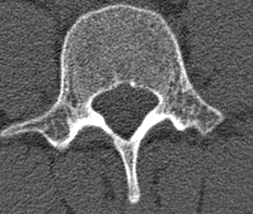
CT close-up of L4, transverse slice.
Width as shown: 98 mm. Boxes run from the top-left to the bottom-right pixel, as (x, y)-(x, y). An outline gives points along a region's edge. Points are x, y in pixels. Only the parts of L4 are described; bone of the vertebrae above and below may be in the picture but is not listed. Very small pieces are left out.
- Parts of L4 on this slice: the vertebral body, both pedicles, both transverse processes, the right superior articular process, both laminae with the pars regions and the spinous process.
- On this slice the pedicles lie about 25 mm apart.
Position of the vertebral body of L4: box (59, 4)-(190, 95).
Position of the right pedicle of L4: box (49, 83)-(99, 116).
Position of the left pedicle of L4: box (153, 81)-(202, 108).
Right transverse process of L4: box (0, 111)-(51, 137).
The left transverse process of L4 is at box (198, 100)-(227, 128).
Right superior articular process of L4: box (55, 136)-(74, 153).
Position of the right lamina and pars region of L4: box (44, 111)-(129, 154).
Left lamina and pars region of L4: outline (174, 106) (197, 106) (206, 123) (214, 127) (213, 131) (206, 137) (199, 135) (193, 129) (180, 132) (174, 130) (173, 126) (168, 121) (166, 121) (156, 126) (146, 136) (140, 147) (139, 154) (129, 154) (128, 138) (144, 115) (154, 107).
Spinous process of L4: box (120, 154)-(141, 206).